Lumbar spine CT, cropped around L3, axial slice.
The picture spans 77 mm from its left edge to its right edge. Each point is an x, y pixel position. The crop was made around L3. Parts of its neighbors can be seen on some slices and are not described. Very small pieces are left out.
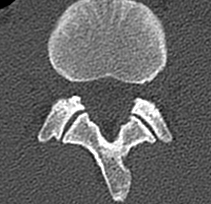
The slice cuts L3 through both laminae, both inferior articular processes and the spinous process.
Position of the right lamina of L3: (91, 138).
The left lamina of L3 is at (125, 141).
The right inferior articular process of L3 is at (72, 135).
Left inferior articular process of L3: (142, 134).
The spinous process of L3 is at (117, 177).